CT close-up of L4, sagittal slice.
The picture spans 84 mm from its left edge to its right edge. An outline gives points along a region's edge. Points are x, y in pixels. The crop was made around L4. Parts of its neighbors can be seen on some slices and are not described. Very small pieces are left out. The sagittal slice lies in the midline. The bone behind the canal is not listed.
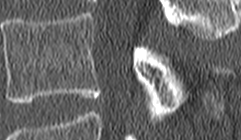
Of L4, the slice shows the vertebral body. The body is about 31 mm high at the front, 26 mm centrally and 31 mm at the back. The bony canal measures about 13 mm from front to back in the midline.
Position of the vertebral body of L4: outline 88,11 100,21 95,54 103,96 59,94 28,106 7,103 0,19 45,21.